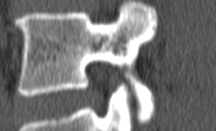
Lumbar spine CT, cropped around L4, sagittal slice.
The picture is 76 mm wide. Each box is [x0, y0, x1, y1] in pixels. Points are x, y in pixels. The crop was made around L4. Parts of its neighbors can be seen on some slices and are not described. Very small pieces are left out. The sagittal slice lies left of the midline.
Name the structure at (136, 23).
The left superior articular process of L4.
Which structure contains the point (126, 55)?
The left lamina and pars region of L4.
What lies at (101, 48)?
The left pedicle of L4.
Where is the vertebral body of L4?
Box [13, 11, 94, 98].
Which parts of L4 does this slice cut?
The vertebral body, the left pedicle, the left superior articular process, the left lamina and pars region and the left inferior articular process.